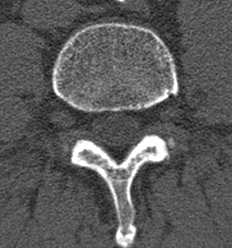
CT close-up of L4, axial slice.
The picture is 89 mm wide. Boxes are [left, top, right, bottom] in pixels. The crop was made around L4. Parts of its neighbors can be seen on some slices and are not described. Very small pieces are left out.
Of L4, the slice shows the vertebral body, both laminae and the spinous process.
The vertebral body of L4 is at box [52, 23, 179, 113].
Position of the right lamina of L4: box [70, 139, 121, 182].
Left lamina of L4: box [121, 134, 169, 177].
Position of the spinous process of L4: box [106, 176, 137, 247].